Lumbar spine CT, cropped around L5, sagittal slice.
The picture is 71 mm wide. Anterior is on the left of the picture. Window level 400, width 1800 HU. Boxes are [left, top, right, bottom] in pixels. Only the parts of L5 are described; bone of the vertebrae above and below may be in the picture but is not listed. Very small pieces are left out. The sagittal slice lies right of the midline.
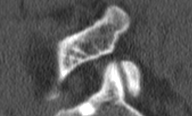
Findings: Of L5, the slice shows the vertebral body, the right pedicle, the right superior articular process, the right lamina and pars region and the right inferior articular process.
The vertebral body of L5 is at box [46, 87, 60, 99].
Position of the right pedicle of L5: box [58, 28, 90, 81].
Right superior articular process of L5: box [94, 5, 131, 34].
Position of the right lamina and pars region of L5: box [87, 25, 121, 62].
Position of the right inferior articular process of L5: box [121, 61, 141, 97].